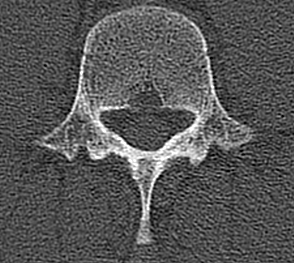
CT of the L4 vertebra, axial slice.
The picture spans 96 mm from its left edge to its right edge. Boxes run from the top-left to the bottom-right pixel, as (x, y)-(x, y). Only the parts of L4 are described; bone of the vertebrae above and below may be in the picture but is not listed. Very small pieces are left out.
Vertebral body of L4: box (74, 4)-(219, 112).
The right pedicle of L4 is at box (64, 99)-(108, 129).
Left pedicle of L4: box (184, 100)-(230, 130).
The right transverse process of L4 is at box (34, 121)-(67, 150).
Left transverse process of L4: box (227, 117)-(255, 148).
The right lamina and pars region of L4 is at box (59, 128)-(146, 179).
Position of the left lamina and pars region of L4: box (146, 128)-(231, 179).
Spinous process of L4: box (134, 177)-(157, 245).
Findings: Of L4, the slice shows the vertebral body, both pedicles, both transverse processes, both laminae with the pars regions and the spinous process. Widths on this slice: right pedicle about 11 mm, left pedicle about 10 mm.